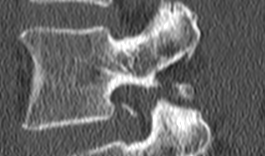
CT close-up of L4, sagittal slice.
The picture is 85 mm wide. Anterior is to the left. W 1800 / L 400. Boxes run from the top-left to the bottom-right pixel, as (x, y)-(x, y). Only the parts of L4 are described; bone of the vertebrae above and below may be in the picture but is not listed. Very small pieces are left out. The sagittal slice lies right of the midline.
Findings: Parts of L4 on this slice: the vertebral body, the right pedicle, the right superior articular process and the right lamina and pars region.
Vertebral body of L4: box (17, 25)-(122, 130).
The right pedicle of L4 is at box (112, 34)-(137, 87).
The right superior articular process of L4 is at box (142, 0)-(201, 65).
Right lamina and pars region of L4: box (134, 34)-(169, 87).